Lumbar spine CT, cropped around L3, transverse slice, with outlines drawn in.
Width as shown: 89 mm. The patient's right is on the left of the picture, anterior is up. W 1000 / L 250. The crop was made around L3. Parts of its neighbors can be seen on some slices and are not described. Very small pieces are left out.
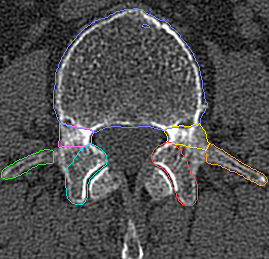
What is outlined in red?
The left superior articular process of L3.
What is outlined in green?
The right transverse process of L3.
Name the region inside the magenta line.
The right pedicle of L3.
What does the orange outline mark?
The left transverse process of L3.
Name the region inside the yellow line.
The left pedicle of L3.
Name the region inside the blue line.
The vertebral body of L3.
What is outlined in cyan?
The right superior articular process of L3.